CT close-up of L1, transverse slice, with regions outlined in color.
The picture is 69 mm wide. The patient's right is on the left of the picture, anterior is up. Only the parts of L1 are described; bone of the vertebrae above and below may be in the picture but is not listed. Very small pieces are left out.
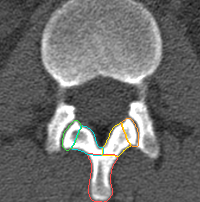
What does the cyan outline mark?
The right lamina of L1.
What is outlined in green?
The right inferior articular process of L1.
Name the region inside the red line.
The spinous process of L1.
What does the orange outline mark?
The left inferior articular process of L1.
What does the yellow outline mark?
The left lamina of L1.